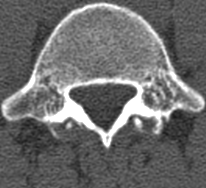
CT of the L5 vertebra, transverse slice.
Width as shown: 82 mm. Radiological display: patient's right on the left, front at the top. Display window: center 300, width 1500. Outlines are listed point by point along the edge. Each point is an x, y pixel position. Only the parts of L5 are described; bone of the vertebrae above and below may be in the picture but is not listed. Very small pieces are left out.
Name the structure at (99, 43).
The vertebral body of L5.
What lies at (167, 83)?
The left pedicle of L5.
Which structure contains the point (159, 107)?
The left lamina and pars region of L5.
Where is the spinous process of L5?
Outline (108, 135) (114, 136) (110, 150) (105, 149) (101, 143) (101, 137).